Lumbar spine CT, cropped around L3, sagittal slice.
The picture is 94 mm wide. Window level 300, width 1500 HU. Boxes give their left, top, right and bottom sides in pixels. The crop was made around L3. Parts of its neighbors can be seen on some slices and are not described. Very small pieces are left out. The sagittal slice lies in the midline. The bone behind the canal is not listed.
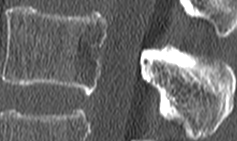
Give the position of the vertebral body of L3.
Box left=0, top=7, right=109, bottom=95.
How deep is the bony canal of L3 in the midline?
The bony canal measures about 16 mm from front to back in the midline.